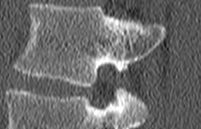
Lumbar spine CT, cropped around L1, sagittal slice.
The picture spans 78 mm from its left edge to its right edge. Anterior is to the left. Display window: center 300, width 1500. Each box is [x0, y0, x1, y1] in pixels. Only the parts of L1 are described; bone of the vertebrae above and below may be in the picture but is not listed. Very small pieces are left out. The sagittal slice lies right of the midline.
The slice cuts L1 through the vertebral body, the right pedicle, the right superior articular process and the right lamina and pars region.
The vertebral body of L1 is at box [12, 2, 110, 87].
Right pedicle of L1: box [100, 17, 115, 66].
The right superior articular process of L1 is at box [124, 19, 166, 57].
The right lamina and pars region of L1 is at box [112, 19, 145, 71].